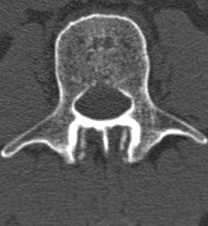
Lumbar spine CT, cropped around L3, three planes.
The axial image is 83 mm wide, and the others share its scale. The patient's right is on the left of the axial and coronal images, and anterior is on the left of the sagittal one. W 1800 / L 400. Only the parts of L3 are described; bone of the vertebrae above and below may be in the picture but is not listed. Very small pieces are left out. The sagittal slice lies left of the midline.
Image 1, axial, parts of L3: the vertebral body, both pedicles, both transverse processes, both superior articular processes, both laminae with the pars regions and the spinous process.
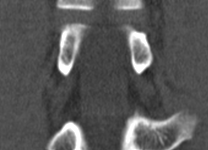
Image 2, coronal, parts of L3: the vertebral body and both pedicles.
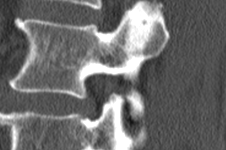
Image 3, sagittal, parts of L3: the vertebral body, the left pedicle, the left superior articular process, the left lamina and pars region and the left inferior articular process.
Summary: Widths on image 1: right pedicle about 8 mm, left pedicle about 9 mm. The interpedicular distance on image 1 is about 20 mm. Midline anteroposterior diameter of the bony canal: about 11 mm.